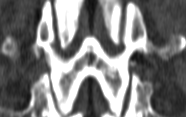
Lumbar spine CT, cropped around L4, coronal slice.
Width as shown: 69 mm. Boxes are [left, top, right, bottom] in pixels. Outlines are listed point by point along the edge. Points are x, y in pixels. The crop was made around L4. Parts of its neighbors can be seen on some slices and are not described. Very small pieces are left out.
- Parts of L4 on this slice: both transverse processes, both superior articular processes, both laminae with the pars regions and both inferior articular processes.
Right transverse process of L4: box [1, 36, 19, 58].
Left transverse process of L4: box [156, 34, 185, 59].
Right superior articular process of L4: box [36, 0, 55, 44].
Position of the left superior articular process of L4: box [123, 2, 148, 46].
Right lamina and pars region of L4: outline 85,36 91,36 91,76 81,85 71,108 64,86 59,80 50,76 43,54 42,53 40,57 33,54 33,44 36,40 43,44 53,44 63,59 69,59 77,51.
The left lamina and pars region of L4 is at outline 91,36 98,38 110,56 120,53 123,50 124,42 142,46 149,40 153,46 149,54 141,51 133,54 130,78 126,78 119,83 113,92 110,104 97,82 91,76.
Position of the right inferior articular process of L4: box [49, 76, 72, 116].
The left inferior articular process of L4 is at box [109, 78, 130, 116].